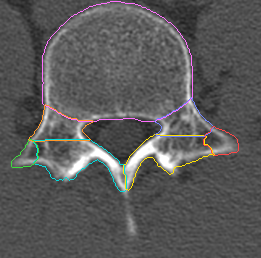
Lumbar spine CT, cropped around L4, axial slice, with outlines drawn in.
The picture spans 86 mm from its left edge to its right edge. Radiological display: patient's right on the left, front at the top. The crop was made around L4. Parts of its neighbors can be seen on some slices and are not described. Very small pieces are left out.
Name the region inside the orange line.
The right pedicle of L4.
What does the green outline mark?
The right transverse process of L4.
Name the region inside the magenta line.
The vertebral body of L4.
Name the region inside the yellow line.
The left lamina and pars region of L4.
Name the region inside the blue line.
The left pedicle of L4.
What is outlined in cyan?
The right lamina and pars region of L4.
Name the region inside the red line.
The left transverse process of L4.